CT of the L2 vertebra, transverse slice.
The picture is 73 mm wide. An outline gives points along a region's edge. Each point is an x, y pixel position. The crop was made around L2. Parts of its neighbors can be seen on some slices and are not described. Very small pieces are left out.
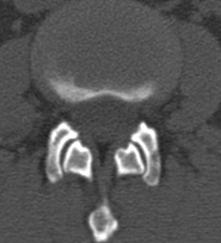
Position of the right lamina of L2: outline (84, 147) (88, 147) (94, 156) (92, 181) (73, 174) (79, 166).
Left lamina of L2: outline (119, 147) (125, 147) (131, 175) (117, 176) (113, 154).
Position of the right inferior articular process of L2: outline (75, 139) (83, 142) (84, 152) (79, 167) (73, 173) (65, 173) (62, 166) (64, 153).
Left inferior articular process of L2: outline (129, 142) (140, 150) (145, 165) (144, 175) (133, 175) (129, 169) (125, 149).
Position of the spinous process of L2: outline (105, 199) (118, 220) (118, 230) (108, 242) (96, 242) (88, 226) (88, 215).
Findings: The slice cuts L2 through both laminae, both inferior articular processes and the spinous process.